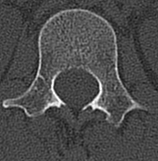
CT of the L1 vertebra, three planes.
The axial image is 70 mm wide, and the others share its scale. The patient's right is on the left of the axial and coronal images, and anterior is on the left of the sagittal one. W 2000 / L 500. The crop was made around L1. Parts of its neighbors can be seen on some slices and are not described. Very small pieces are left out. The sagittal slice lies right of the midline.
Image 1, axial, parts of L1: the vertebral body, both pedicles, both transverse processes, both superior articular processes and both laminae with the pars regions.
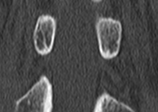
Image 2, coronal, parts of L1: the vertebral body and both pedicles.
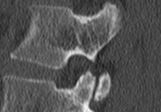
Image 3, sagittal, parts of L1: the vertebral body, the right pedicle, the right superior articular process, the right lamina and pars region and the right inferior articular process.
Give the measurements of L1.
Widths on image 1: right pedicle about 9 mm, left pedicle about 11 mm. The interpedicular distance on image 1 is about 20 mm.